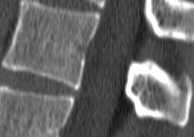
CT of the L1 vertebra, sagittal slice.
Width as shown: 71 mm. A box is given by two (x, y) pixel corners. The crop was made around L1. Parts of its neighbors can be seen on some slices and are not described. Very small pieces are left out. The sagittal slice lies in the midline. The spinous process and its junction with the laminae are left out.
- Of L1, the slice shows the vertebral body.
Position of the vertebral body of L1: box (1, 0)-(106, 90).